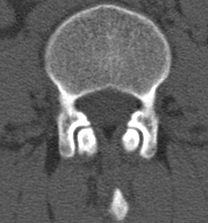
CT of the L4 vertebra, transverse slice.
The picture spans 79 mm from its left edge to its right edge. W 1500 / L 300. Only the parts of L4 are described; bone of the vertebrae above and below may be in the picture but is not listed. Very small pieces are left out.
Of L4, the slice shows the vertebral body, both pedicles and both superior articular processes. Width of the left pedicle on this slice: about 6 mm.